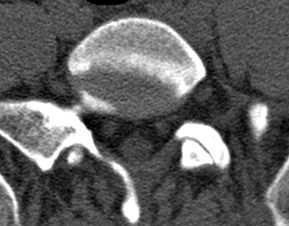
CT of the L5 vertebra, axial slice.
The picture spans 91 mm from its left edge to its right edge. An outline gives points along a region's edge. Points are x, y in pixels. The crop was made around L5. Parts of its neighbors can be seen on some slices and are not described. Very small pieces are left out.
The vertebral body of L5 is at outline 128,15 163,20 197,51 207,74 192,92 180,97 153,80 106,68 70,75 72,47 97,25.
Position of the right inferior articular process of L5: outline 75,148 83,155 82,162 76,165 69,164 66,160 67,154.
The left inferior articular process of L5 is at outline 184,139 198,142 211,155 213,165 193,170 181,154 181,143.
- Parts of L5 on this slice: the vertebral body and both inferior articular processes.